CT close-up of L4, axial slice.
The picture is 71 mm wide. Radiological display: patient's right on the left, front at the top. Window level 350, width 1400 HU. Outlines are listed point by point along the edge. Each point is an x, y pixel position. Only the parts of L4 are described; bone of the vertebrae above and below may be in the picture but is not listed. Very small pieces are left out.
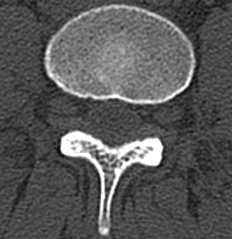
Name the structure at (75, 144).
The right lamina of L4.
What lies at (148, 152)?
The left lamina of L4.
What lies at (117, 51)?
The vertebral body of L4.
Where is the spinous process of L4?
Outline 101,176 119,179 111,206 111,229 107,236 100,235 97,228.